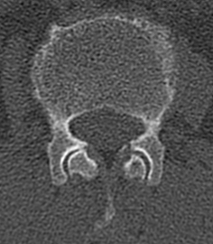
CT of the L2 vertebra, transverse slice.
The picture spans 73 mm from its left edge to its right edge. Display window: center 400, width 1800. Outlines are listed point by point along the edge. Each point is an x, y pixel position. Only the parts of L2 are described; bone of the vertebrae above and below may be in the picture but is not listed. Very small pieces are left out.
- Of L2, the slice shows the vertebral body, both pedicles, both superior articular processes and the left lamina and pars region.
Position of the vertebral body of L2: outline (105, 12) (147, 17) (170, 32) (180, 82) (161, 124) (109, 108) (71, 121) (49, 118) (33, 97) (32, 58) (51, 25).
The right pedicle of L2 is at outline (51, 117) (70, 120) (69, 130) (51, 130) (49, 122).
Position of the left pedicle of L2: outline (151, 120) (161, 124) (157, 133) (144, 130) (142, 121).
The right superior articular process of L2 is at outline (68, 132) (88, 146) (66, 159) (64, 168) (69, 181) (56, 187) (49, 176) (47, 144) (54, 136).
Left superior articular process of L2: outline (141, 134) (148, 135) (164, 154) (165, 170) (158, 185) (147, 184) (149, 165) (140, 153) (130, 148) (131, 141).
Left lamina and pars region of L2: outline (144, 131) (151, 131) (152, 132) (156, 132) (158, 134) (160, 138) (160, 140) (163, 144) (163, 149) (164, 150) (164, 154) (162, 153) (162, 150) (147, 135) (143, 134).